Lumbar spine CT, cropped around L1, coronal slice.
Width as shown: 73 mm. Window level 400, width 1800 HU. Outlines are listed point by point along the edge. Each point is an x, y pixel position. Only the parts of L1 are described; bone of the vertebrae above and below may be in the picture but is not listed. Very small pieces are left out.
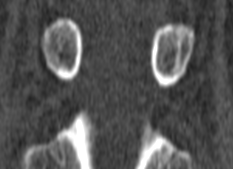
The right pedicle of L1 is at outline 63,18 79,25 85,40 81,69 72,83 59,81 42,54 44,30.
Left pedicle of L1: outline 169,24 190,28 194,40 183,77 176,85 163,88 153,78 150,52 153,36 166,31.
Findings: Of L1, the slice shows both pedicles. On this slice the pedicles lie about 22 mm apart.